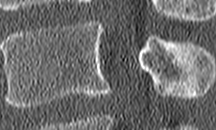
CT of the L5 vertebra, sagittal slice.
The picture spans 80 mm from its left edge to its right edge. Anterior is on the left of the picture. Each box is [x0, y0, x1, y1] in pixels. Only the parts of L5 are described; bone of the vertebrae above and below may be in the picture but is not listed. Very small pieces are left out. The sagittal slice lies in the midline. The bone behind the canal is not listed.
Parts of L5 on this slice: the vertebral body. The bony canal measures about 14 mm from front to back in the midline.
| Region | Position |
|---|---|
| vertebral body of L5 | box [0, 23, 109, 107] |